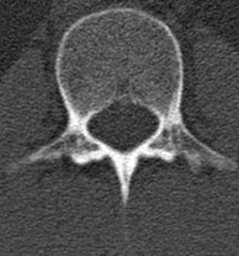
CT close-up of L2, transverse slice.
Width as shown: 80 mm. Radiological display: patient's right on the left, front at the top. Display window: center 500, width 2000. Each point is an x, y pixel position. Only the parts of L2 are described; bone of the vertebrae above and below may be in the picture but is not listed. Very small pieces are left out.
Position of the vertebral body of L2: (125, 55).
The right pedicle of L2 is at (76, 124).
The left pedicle of L2 is at (170, 122).
Position of the right transverse process of L2: (40, 154).
Position of the left transverse process of L2: (220, 161).
The right lamina and pars region of L2 is at (81, 150).
Left lamina and pars region of L2: (167, 148).
The spinous process of L2 is at (124, 180).
Parts of L2 on this slice: the vertebral body, both pedicles, both transverse processes, both laminae with the pars regions and the spinous process. On this slice the right pedicle is about 7 mm wide and the left pedicle about 8 mm. The interpedicular distance on this slice is about 22 mm.